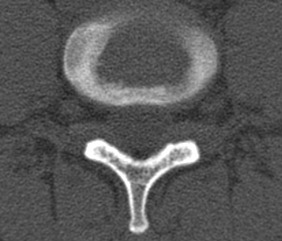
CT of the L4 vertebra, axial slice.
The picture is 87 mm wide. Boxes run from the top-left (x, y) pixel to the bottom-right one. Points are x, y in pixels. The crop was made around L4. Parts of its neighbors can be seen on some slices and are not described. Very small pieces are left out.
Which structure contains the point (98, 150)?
The right lamina of L4.
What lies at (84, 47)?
The vertebral body of L4.
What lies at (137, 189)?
The spinous process of L4.
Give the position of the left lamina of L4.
Box (138, 139) to (201, 179).
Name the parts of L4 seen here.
The vertebral body, both laminae and the spinous process.